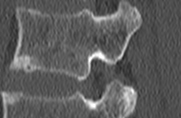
Lumbar spine CT, cropped around L1, sagittal slice.
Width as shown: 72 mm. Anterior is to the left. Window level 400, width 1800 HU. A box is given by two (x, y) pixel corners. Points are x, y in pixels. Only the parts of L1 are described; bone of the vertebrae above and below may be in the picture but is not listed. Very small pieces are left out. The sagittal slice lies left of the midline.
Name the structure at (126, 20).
The left superior articular process of L1.
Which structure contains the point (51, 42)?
The vertebral body of L1.
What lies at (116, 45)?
The left lamina and pars region of L1.
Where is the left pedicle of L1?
Box (92, 17)-(107, 62).
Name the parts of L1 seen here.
The vertebral body, the left pedicle, the left superior articular process and the left lamina and pars region.